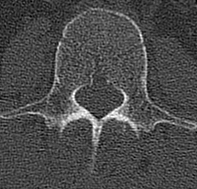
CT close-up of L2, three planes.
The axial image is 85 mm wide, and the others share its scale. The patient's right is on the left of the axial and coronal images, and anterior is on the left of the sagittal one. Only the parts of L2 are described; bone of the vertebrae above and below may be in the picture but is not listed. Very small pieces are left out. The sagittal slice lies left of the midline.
Image 1, axial, parts of L2: the vertebral body, both pedicles, both transverse processes, both superior articular processes, both laminae with the pars regions and the spinous process.
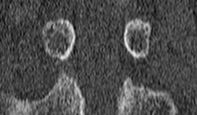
Image 2, coronal, parts of L2: both pedicles.
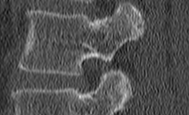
Image 3, sagittal, parts of L2: the vertebral body, the left pedicle, the left superior articular process and the left lamina and pars region.
Widths on image 1: right pedicle about 11 mm, left pedicle about 11 mm. On image 1 the pedicles lie about 20 mm apart. The bony canal measures about 13 mm from front to back in the midline.